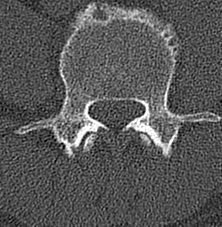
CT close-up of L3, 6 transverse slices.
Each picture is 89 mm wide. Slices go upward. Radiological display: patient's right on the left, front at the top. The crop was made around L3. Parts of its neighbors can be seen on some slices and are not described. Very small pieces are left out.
Image 1, axial, parts of L3: both inferior articular processes.
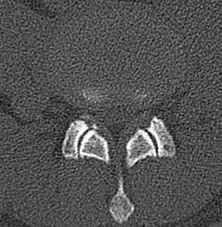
Image 2, axial, parts of L3: both laminae, both inferior articular processes and the spinous process.
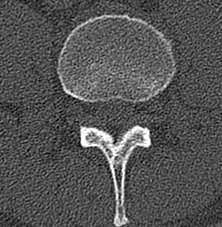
Image 3, axial, parts of L3: the vertebral body, both laminae and the spinous process.
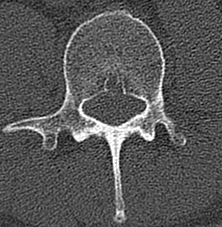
Image 4, axial, parts of L3: the vertebral body, both pedicles, the right transverse process, both laminae with the pars regions and the spinous process.
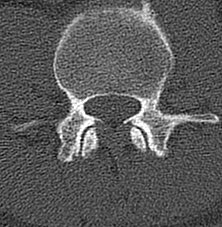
Image 5, axial, parts of L3: the vertebral body, both pedicles, both transverse processes, both superior articular processes and both laminae with the pars regions.
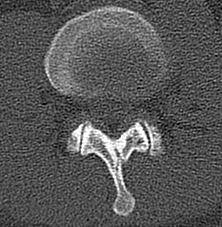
Image 6, axial, parts of L3: both superior articular processes.
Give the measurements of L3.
Summary: Widths on image 4: right pedicle about 9 mm, left pedicle about 8 mm. The interpedicular distance on image 4 is about 24 mm. The vertebral body measures about 42 mm across at its waist and 34 mm from front to back.